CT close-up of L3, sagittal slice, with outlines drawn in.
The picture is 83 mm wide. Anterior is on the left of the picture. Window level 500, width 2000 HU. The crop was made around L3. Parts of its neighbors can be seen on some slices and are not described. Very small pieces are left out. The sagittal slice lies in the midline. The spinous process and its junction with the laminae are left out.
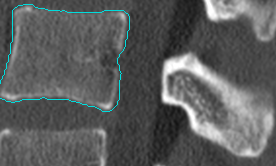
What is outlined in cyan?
The vertebral body of L3.